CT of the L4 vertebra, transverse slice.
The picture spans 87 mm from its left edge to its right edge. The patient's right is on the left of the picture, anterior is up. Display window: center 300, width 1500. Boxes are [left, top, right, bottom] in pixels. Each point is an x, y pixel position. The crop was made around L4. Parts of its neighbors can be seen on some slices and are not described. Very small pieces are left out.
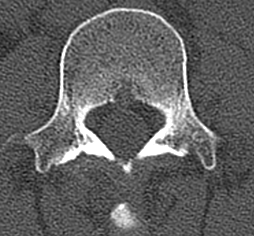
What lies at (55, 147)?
The right lamina and pars region of L4.
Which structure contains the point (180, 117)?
The left pedicle of L4.
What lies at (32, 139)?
The right transverse process of L4.
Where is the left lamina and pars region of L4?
Box [126, 131, 217, 175].
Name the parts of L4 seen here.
The vertebral body, both pedicles, both transverse processes and both laminae with the pars regions.
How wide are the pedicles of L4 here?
Widths on this slice: right pedicle about 12 mm, left pedicle about 11 mm.